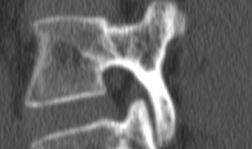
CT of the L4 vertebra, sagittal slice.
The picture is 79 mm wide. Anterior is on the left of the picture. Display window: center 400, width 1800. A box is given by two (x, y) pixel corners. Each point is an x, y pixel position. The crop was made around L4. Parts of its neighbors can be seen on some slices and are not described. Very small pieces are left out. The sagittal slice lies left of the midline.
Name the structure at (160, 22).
The left superior articular process of L4.
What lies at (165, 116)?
The left inferior articular process of L4.
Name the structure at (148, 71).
The left lamina and pars region of L4.
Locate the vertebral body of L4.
Box (23, 14)-(110, 110).